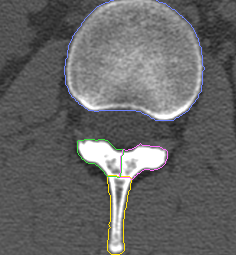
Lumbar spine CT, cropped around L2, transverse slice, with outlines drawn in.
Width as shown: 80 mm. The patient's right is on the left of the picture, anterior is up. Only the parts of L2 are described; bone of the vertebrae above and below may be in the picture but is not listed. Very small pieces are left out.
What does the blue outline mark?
The vertebral body of L2.
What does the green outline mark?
The right lamina of L2.
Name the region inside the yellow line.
The spinous process of L2.
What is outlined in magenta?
The left lamina of L2.